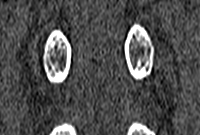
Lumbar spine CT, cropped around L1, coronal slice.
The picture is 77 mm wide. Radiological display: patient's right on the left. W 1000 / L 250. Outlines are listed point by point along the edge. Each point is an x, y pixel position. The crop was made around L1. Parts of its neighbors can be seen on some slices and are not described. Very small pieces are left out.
Of L1, the slice shows both pedicles.
{"right pedicle of L1": "outline (54, 30) (60, 30) (71, 46) (70, 70) (64, 82) (49, 82) (43, 69) (44, 45)", "left pedicle of L1": "outline (137, 23) (149, 33) (156, 51) (151, 73) (139, 81) (130, 74) (124, 54) (128, 32)"}